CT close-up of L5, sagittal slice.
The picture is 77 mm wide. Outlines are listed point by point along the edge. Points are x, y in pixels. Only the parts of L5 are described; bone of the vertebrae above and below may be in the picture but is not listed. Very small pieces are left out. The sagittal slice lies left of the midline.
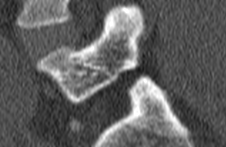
Of L5, the slice shows the vertebral body, the left pedicle, the left superior articular process and the left lamina and pars region.
Vertebral body of L5, in 2 parts: outline (59, 46) (77, 46) (85, 58) (83, 71) (92, 96) (82, 104) (71, 106) (65, 102) (57, 87) (48, 81) (51, 76) (39, 72) (35, 65) (46, 52); outline (75, 120) (83, 122) (86, 127) (81, 131) (67, 131) (70, 123).
Left pedicle of L5: outline (98, 36) (111, 37) (112, 84) (111, 88) (99, 90) (92, 95) (88, 91) (83, 72) (82, 64) (85, 59) (80, 56) (79, 51).
Left superior articular process of L5: outline (123, 3) (132, 3) (143, 14) (146, 34) (139, 42) (120, 43) (111, 37) (99, 37) (104, 11).
Left lamina and pars region of L5: outline (111, 37) (121, 43) (138, 42) (141, 56) (139, 69) (120, 72) (115, 83) (111, 83).